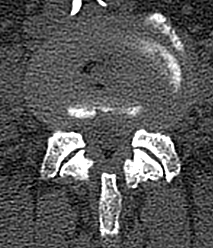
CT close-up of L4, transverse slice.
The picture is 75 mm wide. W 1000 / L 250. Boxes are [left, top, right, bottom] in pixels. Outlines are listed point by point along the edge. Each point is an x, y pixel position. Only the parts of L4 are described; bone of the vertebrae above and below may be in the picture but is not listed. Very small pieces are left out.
- Parts of L4 on this slice: the vertebral body, both laminae, both inferior articular processes and the spinous process.
Vertebral body of L4, in 2 parts: outline 144,39 165,46 179,64 182,82 176,89 158,62 147,52; outline 156,12 163,13 170,28 179,36 182,49 176,49 153,25 148,23 148,19.
Right lamina of L4, in 2 parts: box [72, 158, 96, 180]; box [100, 173, 110, 190].
Left lamina of L4: box [123, 158, 145, 188].
Position of the right inferior articular process of L4: box [59, 150, 84, 177].
The left inferior articular process of L4 is at box [133, 148, 163, 183].
Spinous process of L4: box [99, 187, 122, 237].